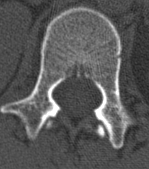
CT close-up of L1, three planes.
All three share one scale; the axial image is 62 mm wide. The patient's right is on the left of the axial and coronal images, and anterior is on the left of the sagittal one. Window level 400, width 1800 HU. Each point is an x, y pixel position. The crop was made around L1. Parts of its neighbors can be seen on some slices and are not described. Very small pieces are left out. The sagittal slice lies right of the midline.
Image 1, axial, parts of L1: vertebral body of L1 at (83, 41); right pedicle of L1 at (43, 88); left pedicle of L1 at (110, 96); right transverse process of L1 at (17, 108); left transverse process of L1 at (130, 120); right superior articular process of L1 at (32, 130); left superior articular process of L1 at (106, 115); right lamina and pars region of L1 at (36, 108); left lamina and pars region of L1 at (119, 111).
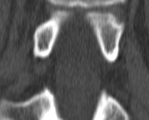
Image 2, coronal, parts of L1: vertebral body of L1 at (107, 27); right pedicle of L1 at (45, 36); left pedicle of L1 at (110, 52).
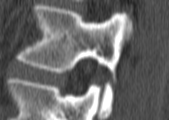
Image 3, sagittal, parts of L1: vertebral body of L1 at (55, 50); right pedicle of L1 at (87, 46); right superior articular process of L1 at (115, 27); right lamina and pars region of L1 at (109, 52); right inferior articular process of L1 at (108, 93).
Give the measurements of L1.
Widths on image 1: right pedicle about 9 mm, left pedicle about 8 mm. On image 1 the pedicles lie about 20 mm apart.